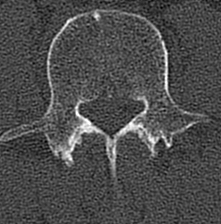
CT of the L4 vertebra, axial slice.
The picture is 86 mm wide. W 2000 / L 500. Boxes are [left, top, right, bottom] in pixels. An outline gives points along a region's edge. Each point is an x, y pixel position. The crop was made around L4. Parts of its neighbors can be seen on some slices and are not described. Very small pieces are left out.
Findings: The slice cuts L4 through the vertebral body, both pedicles, both transverse processes, both superior articular processes, both laminae with the pars regions and the spinous process. Widths on this slice: right pedicle about 12 mm, left pedicle about 12 mm. On this slice the pedicles lie about 24 mm apart.
The vertebral body of L4 is at box [45, 8, 170, 106].
Right pedicle of L4: box [43, 97, 87, 122].
Left pedicle of L4: box [136, 92, 178, 117].
The right transverse process of L4 is at box [0, 117, 46, 143].
The left transverse process of L4 is at box [176, 106, 209, 131].
The right superior articular process of L4 is at box [52, 138, 75, 167].
Position of the left superior articular process of L4: box [147, 143, 157, 157].
The right lamina and pars region of L4 is at box [43, 118, 112, 153].
Left lamina and pars region of L4: box [112, 115, 183, 152].
Spinous process of L4: outline 112,151 118,152 118,178 116,182 122,197 117,197 116,195 115,186 106,157 107,152.